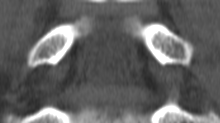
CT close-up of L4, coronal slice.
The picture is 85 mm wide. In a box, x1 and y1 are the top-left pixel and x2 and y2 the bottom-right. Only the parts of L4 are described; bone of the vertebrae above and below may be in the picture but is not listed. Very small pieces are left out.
The slice cuts L4 through the vertebral body, both pedicles and the left transverse process. Widths on this slice: right pedicle about 12 mm, left pedicle about 13 mm. On this slice the pedicles lie about 30 mm apart.
Vertebral body of L4, in 2 parts: box x1=65 y1=17 x2=96 y2=44; box x1=122 y1=17 x2=147 y2=41.
Right pedicle of L4: box x1=28 y1=24 x2=73 y2=68.
Left pedicle of L4: box x1=142 y1=22 x2=191 y2=67.
Left transverse process of L4: box x1=181 y1=38 x2=194 y2=58.